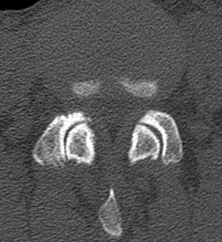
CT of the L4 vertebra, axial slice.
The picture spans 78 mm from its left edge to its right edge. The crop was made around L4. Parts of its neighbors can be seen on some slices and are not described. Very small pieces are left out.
The slice cuts L4 through both laminae, both inferior articular processes and the spinous process.